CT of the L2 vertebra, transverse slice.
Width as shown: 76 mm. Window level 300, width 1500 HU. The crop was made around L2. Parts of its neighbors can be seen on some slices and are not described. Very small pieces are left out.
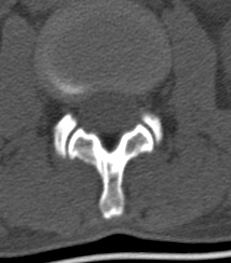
- The slice cuts L2 through both laminae, both inferior articular processes and the spinous process.